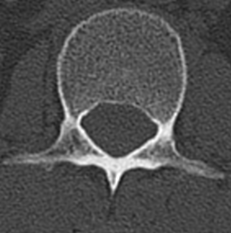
Lumbar spine CT, cropped around L2, transverse slice.
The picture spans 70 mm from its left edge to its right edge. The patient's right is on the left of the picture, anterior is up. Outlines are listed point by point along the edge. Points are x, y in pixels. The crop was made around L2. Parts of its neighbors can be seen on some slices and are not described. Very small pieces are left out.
Parts of L2 on this slice: the vertebral body, both pedicles, both transverse processes, both laminae with the pars regions and the spinous process.
The vertebral body of L2 is at outline 116,7 156,12 181,35 189,84 175,123 154,124 119,104 86,116 63,110 55,70 64,39 89,14.
The right pedicle of L2 is at outline 64,111 84,114 82,124 87,133 59,135.
Left pedicle of L2: outline 160,122 175,123 176,145 152,139 157,130 155,124.
Position of the right transverse process of L2: outline 34,151 42,151 43,164 5,164 8,158 20,152.
The left transverse process of L2 is at outline 190,160 203,162 224,175 222,179 210,179 192,174.
Right lamina and pars region of L2: outline 86,134 115,158 113,170 44,163 43,151 59,135.
The left lamina and pars region of L2 is at outline 151,138 176,145 190,160 190,172 183,174 172,167 162,167 156,171 137,169 124,174 114,173 116,157 139,147.
Spinous process of L2: outline 103,170 123,174 121,184 114,194 109,190.